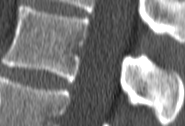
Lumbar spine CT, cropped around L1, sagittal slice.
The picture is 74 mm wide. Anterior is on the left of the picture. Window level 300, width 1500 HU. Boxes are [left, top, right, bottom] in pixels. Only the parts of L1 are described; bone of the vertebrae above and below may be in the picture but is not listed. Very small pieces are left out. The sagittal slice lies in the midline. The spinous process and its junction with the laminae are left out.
Of L1, the slice shows the vertebral body. The body is about 26 mm high at the front, 24 mm centrally and 28 mm at the back. Midline anteroposterior diameter of the bony canal: about 17 mm.
Vertebral body of L1: box [2, 4, 91, 85].